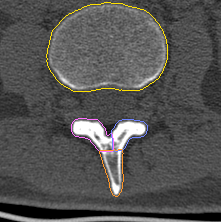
CT of the L3 vertebra, transverse slice, with regions outlined in color.
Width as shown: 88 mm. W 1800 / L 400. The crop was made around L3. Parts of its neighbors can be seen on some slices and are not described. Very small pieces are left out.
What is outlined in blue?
The left lamina of L3.
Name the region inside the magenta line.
The right lamina of L3.
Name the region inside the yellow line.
The vertebral body of L3.
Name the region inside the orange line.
The spinous process of L3.